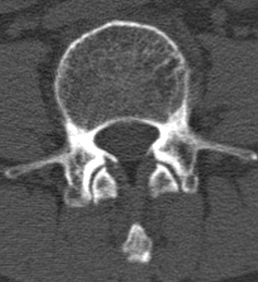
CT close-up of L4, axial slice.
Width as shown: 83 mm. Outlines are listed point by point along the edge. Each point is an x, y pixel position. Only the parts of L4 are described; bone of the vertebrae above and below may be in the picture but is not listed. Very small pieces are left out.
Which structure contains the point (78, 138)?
The right pedicle of L4.
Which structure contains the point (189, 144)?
The left lamina and pars region of L4.
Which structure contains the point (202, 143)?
The left transverse process of L4.
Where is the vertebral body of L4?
Outline 110,19 154,24 176,40 199,81 190,115 103,130 62,124 52,90 60,56 70,41.
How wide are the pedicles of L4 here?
On this slice the right pedicle is about 9 mm wide and the left pedicle about 11 mm.